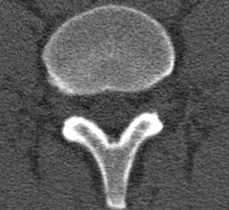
CT close-up of L4, axial slice.
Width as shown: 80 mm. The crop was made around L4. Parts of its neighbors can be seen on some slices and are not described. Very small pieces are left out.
Findings: The slice cuts L4 through the vertebral body, both laminae and the spinous process.